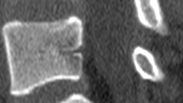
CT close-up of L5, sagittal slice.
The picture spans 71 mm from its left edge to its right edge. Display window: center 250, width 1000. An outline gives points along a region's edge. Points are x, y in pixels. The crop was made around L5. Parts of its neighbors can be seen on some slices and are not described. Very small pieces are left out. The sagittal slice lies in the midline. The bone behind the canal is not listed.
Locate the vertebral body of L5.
Outline 71,14 85,25 84,45 76,51 85,56 84,76 47,81 27,97 11,97 1,27 12,20 59,25.
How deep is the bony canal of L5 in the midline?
The bony canal measures about 18 mm from front to back in the midline.